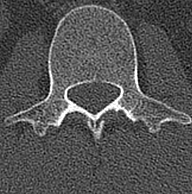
CT close-up of L2, three planes.
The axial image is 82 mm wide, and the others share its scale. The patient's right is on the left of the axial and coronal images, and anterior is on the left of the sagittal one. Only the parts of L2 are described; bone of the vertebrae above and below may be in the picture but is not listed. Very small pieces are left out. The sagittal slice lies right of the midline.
Image 1, axial, parts of L2: the vertebral body, both pedicles, both transverse processes, both laminae with the pars regions and the spinous process.
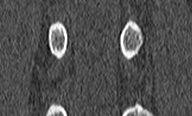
Image 2, coronal, parts of L2: both pedicles.
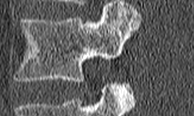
Image 3, sagittal, parts of L2: the vertebral body, the right pedicle, the right superior articular process and the right lamina and pars region.
- Widths on image 1: right pedicle about 9 mm, left pedicle about 9 mm.
- On image 1 the pedicles lie about 21 mm apart.
- The bony canal measures about 13 mm from front to back in the midline.